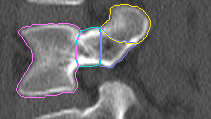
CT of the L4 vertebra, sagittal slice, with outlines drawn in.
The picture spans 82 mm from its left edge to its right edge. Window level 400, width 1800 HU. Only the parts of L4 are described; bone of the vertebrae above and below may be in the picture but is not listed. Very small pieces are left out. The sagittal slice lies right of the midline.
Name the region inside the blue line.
The right lamina and pars region of L4.
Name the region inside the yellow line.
The right superior articular process of L4.
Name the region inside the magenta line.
The vertebral body of L4.
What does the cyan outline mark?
The right pedicle of L4.